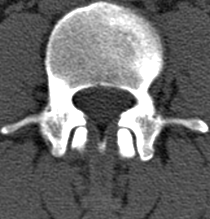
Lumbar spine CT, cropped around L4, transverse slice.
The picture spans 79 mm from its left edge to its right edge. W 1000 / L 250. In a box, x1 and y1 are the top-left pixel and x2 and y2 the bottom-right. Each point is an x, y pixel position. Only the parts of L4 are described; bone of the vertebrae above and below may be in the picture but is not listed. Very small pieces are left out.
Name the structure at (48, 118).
The right lamina and pars region of L4.
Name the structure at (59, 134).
The right superior articular process of L4.
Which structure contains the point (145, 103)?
The left pedicle of L4.
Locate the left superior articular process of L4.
Box x1=119 y1=108 x2=156 y2=161.
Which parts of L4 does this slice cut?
The vertebral body, both pedicles, both transverse processes, both superior articular processes and both laminae with the pars regions.
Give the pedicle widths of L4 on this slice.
On this slice the right pedicle is about 10 mm wide and the left pedicle about 6 mm.